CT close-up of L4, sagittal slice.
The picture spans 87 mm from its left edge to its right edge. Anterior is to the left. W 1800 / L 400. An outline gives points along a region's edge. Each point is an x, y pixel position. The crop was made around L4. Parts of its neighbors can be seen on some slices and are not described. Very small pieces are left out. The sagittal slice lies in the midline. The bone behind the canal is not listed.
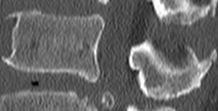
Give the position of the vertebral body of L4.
Outline 35,9 70,17 107,17 99,44 98,83 55,72 18,72 4,65 1,57 10,53 13,24 6,15.
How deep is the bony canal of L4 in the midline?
The bony canal measures about 12 mm from front to back in the midline.